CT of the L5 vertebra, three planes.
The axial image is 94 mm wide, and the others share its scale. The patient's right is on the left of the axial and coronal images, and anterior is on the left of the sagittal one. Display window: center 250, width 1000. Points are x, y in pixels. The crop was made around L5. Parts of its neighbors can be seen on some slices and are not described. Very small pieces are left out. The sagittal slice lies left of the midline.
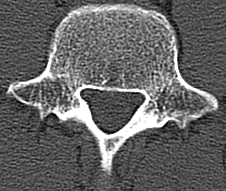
Image 1, axial, parts of L5: vertebral body of L5 at (106, 47); right pedicle of L5 at (48, 82); left pedicle of L5 at (176, 89); right transverse process of L5 at (25, 92); left transverse process of L5 at (201, 103); right lamina and pars region of L5 at (67, 108); left lamina and pars region of L5 at (150, 114); spinous process of L5 at (108, 147).
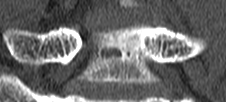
Image 2, coronal, parts of L5: vertebral body of L5 at (127, 54); right pedicle of L5 at (64, 44); left pedicle of L5 at (168, 46); right transverse process of L5 at (23, 46); left transverse process of L5 at (197, 47); right lamina and pars region of L5 at (39, 59).
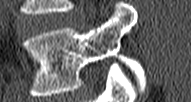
Image 3, sagittal, parts of L5: vertebral body of L5 at (55, 54); left pedicle of L5 at (90, 45); left superior articular process of L5 at (123, 19); left lamina and pars region of L5 at (110, 41); left inferior articular process of L5 at (137, 69).
Summary: The bony canal measures about 16 mm from front to back in the midline.